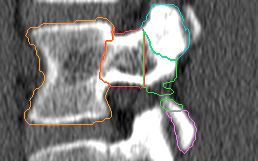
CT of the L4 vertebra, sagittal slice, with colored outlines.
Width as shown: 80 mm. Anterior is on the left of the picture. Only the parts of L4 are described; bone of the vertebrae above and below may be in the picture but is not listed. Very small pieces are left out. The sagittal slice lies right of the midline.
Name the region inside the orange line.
The vertebral body of L4.
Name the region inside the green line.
The right lamina and pars region of L4.
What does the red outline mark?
The right pedicle of L4.
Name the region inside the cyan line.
The right superior articular process of L4.
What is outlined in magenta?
The right inferior articular process of L4.